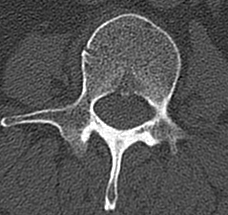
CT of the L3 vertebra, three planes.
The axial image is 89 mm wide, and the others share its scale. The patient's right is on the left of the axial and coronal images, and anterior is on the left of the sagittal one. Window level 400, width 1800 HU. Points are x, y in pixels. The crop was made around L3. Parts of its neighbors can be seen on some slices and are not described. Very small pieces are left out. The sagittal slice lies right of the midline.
Image 1, axial, parts of L3: vertebral body of L3 at (128, 54); right pedicle of L3 at (84, 104); left pedicle of L3 at (161, 110); right transverse process of L3 at (53, 116); left transverse process of L3 at (181, 134); right superior articular process of L3 at (78, 146); right lamina and pars region of L3 at (72, 127); left lamina and pars region of L3 at (153, 132); spinous process of L3 at (111, 193).
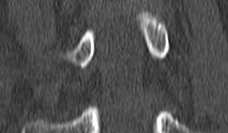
Image 2, coronal, parts of L3: vertebral body of L3 at (145, 21); right pedicle of L3 at (82, 53); left pedicle of L3 at (157, 42).
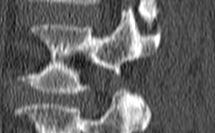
Image 3, sagittal, parts of L3: vertebral body of L3 at (67, 44); right pedicle of L3 at (102, 54); right superior articular process of L3 at (127, 31); right lamina and pars region of L3 at (123, 54).
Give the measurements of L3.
Widths on image 1: right pedicle about 7 mm, left pedicle about 6 mm. The interpedicular distance on image 1 is about 23 mm. The bony canal measures about 13 mm from front to back in the midline.